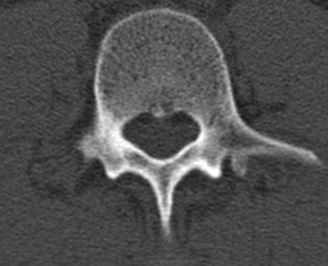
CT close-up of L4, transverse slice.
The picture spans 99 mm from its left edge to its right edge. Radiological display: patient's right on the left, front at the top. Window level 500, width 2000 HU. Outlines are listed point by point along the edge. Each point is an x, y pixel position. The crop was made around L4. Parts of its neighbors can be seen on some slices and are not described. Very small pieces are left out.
The slice cuts L4 through the vertebral body, both pedicles, the left transverse process, both laminae with the pars regions and the spinous process. On this slice the right pedicle is about 11 mm wide and the left pedicle about 13 mm.
The vertebral body of L4 is at outline 163,5 207,23 228,56 234,85 191,115 122,114 90,91 99,37 117,17.
Position of the right pedicle of L4: outline 93,92 114,108 139,116 126,124 127,141 79,140 91,118.
The left pedicle of L4 is at outline 233,83 233,96 238,111 248,124 245,130 246,140 195,140 199,129 194,121 185,114 213,103.
Position of the left transverse process of L4: outline 247,125 262,134 315,151 325,167 304,167 286,160 248,157.
Position of the right lamina and pars region of L4: outline 76,139 131,140 162,158 162,203 155,201 150,187 135,176 123,176 116,182 105,180 102,166 97,160 86,165 81,161 81,155 73,147.
The left lamina and pars region of L4 is at outline 193,138 246,140 248,174 243,179 235,178 227,160 225,172 219,182 195,170 175,192 173,203 163,203 162,158 174,153.
Spinous process of L4: outline 156,202 174,204 171,220 171,242 160,240 160,222.